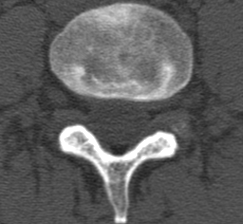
CT of the L4 vertebra, axial slice.
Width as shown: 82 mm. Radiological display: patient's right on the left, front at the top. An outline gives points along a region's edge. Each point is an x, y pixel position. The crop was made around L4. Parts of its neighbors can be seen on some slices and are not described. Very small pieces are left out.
Parts of L4 on this slice: the vertebral body, both laminae and the spinous process.
The vertebral body of L4 is at outline (117, 0) (157, 3) (191, 31) (195, 75) (175, 99) (138, 104) (73, 97) (45, 67) (49, 41) (70, 17).
Right lamina of L4: outline (74, 123) (84, 124) (107, 149) (119, 154) (119, 173) (98, 174) (83, 158) (63, 153) (59, 149) (57, 136) (60, 129).
Position of the left lamina of L4: outline (157, 129) (171, 131) (177, 136) (181, 146) (176, 156) (169, 160) (145, 162) (134, 175) (119, 173) (119, 154).
Position of the spinous process of L4: outline (105, 173) (133, 174) (130, 184) (132, 194) (129, 197) (132, 205) (129, 210) (129, 222) (126, 223) (114, 223) (112, 221) (113, 210) (105, 199) (108, 196) (102, 190) (105, 186) (101, 184) (104, 180) (98, 175).